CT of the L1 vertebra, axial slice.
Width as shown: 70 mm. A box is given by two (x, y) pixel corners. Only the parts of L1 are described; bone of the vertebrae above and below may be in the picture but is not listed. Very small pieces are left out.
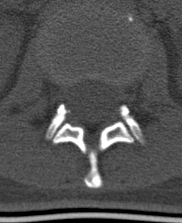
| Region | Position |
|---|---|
| vertebral body of L1 | box (137, 33)-(149, 49) |
| right lamina of L1 | box (64, 125)-(91, 153) |
| left lamina of L1 | box (97, 123)-(124, 151) |
| right inferior articular process of L1 | box (52, 123)-(71, 145) |
| left inferior articular process of L1 | box (115, 122)-(136, 144) |
| spinous process of L1 | box (83, 152)-(103, 189) |
Of L1, the slice shows the vertebral body, both laminae, both inferior articular processes and the spinous process.